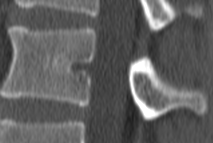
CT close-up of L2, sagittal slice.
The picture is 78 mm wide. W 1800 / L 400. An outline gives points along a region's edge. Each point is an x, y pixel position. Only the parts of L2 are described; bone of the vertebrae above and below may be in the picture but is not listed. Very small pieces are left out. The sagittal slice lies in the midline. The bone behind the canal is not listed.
Findings: Of L2, the slice shows the vertebral body. The body is about 27 mm high at the front, 26 mm centrally and 30 mm at the back. Midline anteroposterior diameter of the bony canal: about 13 mm.
Vertebral body of L2: outline 10,26 96,29 95,59 89,66 90,105 82,109 41,98 2,98 0,89 12,58.